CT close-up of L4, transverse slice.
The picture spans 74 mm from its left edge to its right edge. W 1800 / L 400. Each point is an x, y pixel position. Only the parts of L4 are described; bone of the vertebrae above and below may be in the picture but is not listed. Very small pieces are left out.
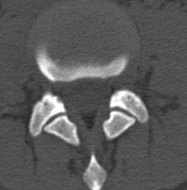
Parts of L4 on this slice: the vertebral body and both superior articular processes.
Vertebral body of L4: (54, 70).
Position of the right superior articular process of L4: (48, 106).
The left superior articular process of L4 is at (130, 102).